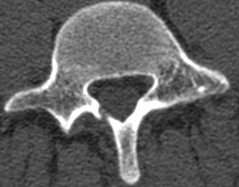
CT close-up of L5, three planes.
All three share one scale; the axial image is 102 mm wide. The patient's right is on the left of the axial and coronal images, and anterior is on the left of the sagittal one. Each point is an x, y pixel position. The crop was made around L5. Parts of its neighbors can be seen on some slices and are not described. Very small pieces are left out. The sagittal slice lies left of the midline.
Image 1, axial, parts of L5: vertebral body of L5 at (101, 41); right pedicle of L5 at (57, 84); left pedicle of L5 at (183, 71); right transverse process of L5 at (29, 100); left transverse process of L5 at (211, 82); right superior articular process of L5 at (65, 126); right lamina and pars region of L5 at (66, 108); left lamina and pars region of L5 at (163, 99); spinous process of L5 at (127, 168).
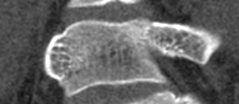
Image 2, coronal, parts of L5: vertebral body of L5 at (96, 51); right pedicle of L5 at (51, 49); left pedicle of L5 at (175, 40); left transverse process of L5 at (209, 41).
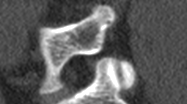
Image 3, sagittal, parts of L5: vertebral body of L5 at (49, 45); left pedicle of L5 at (72, 36); left superior articular process of L5 at (104, 15); left lamina and pars region of L5 at (94, 34); left inferior articular process of L5 at (128, 73).
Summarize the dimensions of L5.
Summary: Midline anteroposterior diameter of the bony canal: about 16 mm.